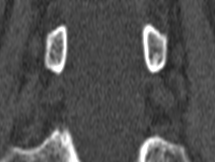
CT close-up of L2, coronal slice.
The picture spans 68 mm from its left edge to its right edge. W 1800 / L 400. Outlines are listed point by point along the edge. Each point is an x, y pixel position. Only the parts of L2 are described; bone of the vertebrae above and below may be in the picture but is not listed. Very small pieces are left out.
Right pedicle of L2: outline 53,27 67,27 69,34 68,61 62,75 54,75 43,65 46,34.
Position of the left pedicle of L2: outline 144,24 154,24 167,34 169,41 167,65 155,75 146,70 143,62 141,28.
Of L2, the slice shows both pedicles. On this slice the pedicles lie about 23 mm apart.